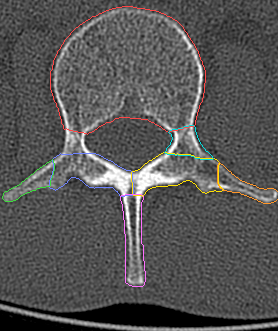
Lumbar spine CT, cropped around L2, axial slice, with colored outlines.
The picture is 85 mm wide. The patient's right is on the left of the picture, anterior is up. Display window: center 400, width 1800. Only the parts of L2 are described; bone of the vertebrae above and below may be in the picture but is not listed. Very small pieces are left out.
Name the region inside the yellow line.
The left lamina and pars region of L2.
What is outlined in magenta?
The spinous process of L2.
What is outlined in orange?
The left transverse process of L2.
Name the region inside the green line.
The right transverse process of L2.
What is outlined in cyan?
The left pedicle of L2.
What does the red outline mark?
The vertebral body of L2.
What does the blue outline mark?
The right lamina and pars region of L2.